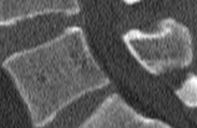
Lumbar spine CT, cropped around L5, sagittal slice.
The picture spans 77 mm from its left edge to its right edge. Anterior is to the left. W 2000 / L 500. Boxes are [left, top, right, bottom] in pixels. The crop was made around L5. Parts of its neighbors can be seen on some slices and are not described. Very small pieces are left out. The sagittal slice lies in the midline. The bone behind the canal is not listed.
Parts of L5 on this slice: the vertebral body. The bony canal measures about 12 mm from front to back in the midline.
The vertebral body of L5 is at box [0, 25, 114, 127].